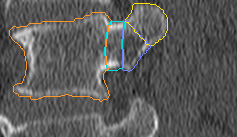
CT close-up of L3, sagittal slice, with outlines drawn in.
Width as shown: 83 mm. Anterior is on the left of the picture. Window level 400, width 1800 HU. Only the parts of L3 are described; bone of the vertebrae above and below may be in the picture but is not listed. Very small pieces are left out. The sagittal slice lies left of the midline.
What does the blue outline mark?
The left lamina and pars region of L3.
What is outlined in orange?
The vertebral body of L3.
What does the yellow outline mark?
The left superior articular process of L3.
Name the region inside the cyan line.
The left pedicle of L3.